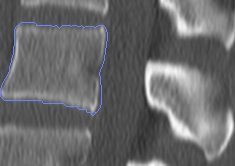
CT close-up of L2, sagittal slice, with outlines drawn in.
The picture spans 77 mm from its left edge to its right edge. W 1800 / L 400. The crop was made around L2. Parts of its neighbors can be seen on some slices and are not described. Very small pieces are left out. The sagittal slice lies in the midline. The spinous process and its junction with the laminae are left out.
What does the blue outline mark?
The vertebral body of L2.